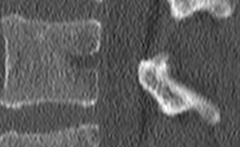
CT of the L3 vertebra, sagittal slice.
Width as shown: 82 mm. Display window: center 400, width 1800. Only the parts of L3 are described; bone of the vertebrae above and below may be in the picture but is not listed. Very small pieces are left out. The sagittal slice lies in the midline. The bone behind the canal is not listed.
Of L3, the slice shows the vertebral body. The body is about 34 mm high at the front, 28 mm centrally and 31 mm at the back. The bony canal measures about 13 mm from front to back in the midline.